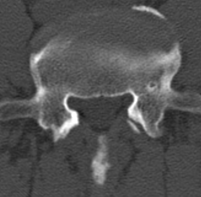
Lumbar spine CT, cropped around L4, 6 transverse slices.
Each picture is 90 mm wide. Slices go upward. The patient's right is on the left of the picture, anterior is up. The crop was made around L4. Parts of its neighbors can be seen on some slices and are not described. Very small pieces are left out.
Image 1, axial, parts of L4: the left inferior articular process.
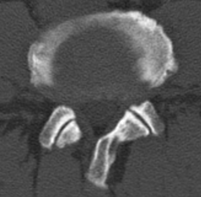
Image 2, axial, parts of L4: the vertebral body, both laminae, both inferior articular processes and the spinous process.
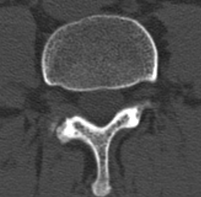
Image 3, axial, parts of L4: the vertebral body, both laminae and the spinous process.
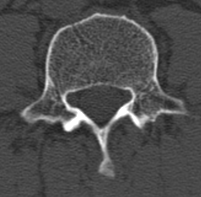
Image 4, axial, parts of L4: the vertebral body, both pedicles, both transverse processes, both laminae with the pars regions and the spinous process.
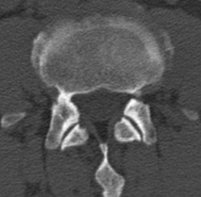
Image 5, axial, parts of L4: the vertebral body, both pedicles, both transverse processes, both superior articular processes and the right lamina and pars region.
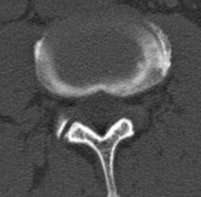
Image 6, axial, parts of L4: the right superior articular process.
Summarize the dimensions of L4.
Width of the left pedicle on image 4: about 15 mm. The bony canal measures about 16 mm from front to back in the midline. The body is about 51 mm wide and 34 mm deep at mid-height.